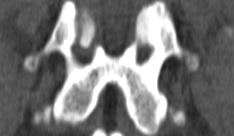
CT of the L4 vertebra, coronal slice.
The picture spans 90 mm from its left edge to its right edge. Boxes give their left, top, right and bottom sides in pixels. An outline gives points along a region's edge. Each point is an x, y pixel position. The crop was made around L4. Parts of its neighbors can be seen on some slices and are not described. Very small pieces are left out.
Of L4, the slice shows both superior articular processes, both laminae with the pars regions and both inferior articular processes.
Position of the right superior articular process of L4: box left=53, top=0, right=79, bottom=46.
The left superior articular process of L4 is at box left=136, top=1, right=175, bottom=48.
The right lamina and pars region of L4 is at outline (53, 33) (59, 45) (74, 44) (72, 48) (74, 56) (82, 65) (91, 61) (96, 45) (102, 46) (108, 55) (112, 56) (111, 83) (102, 91) (96, 108) (87, 119) (81, 117) (72, 97) (64, 90) (60, 90) (66, 77) (66, 64) (61, 54) (56, 51) (46, 55) (41, 59) (35, 72) (24, 69) (25, 58) (28, 55) (40, 53).
The left lamina and pars region of L4 is at outline (175, 30) (179, 44) (190, 56) (198, 57) (199, 66) (197, 69) (189, 69) (183, 57) (172, 56) (167, 59) (159, 77) (161, 92) (153, 93) (141, 105) (133, 121) (126, 111) (120, 89) (115, 83) (111, 83) (112, 57) (120, 56) (137, 38) (139, 41) (137, 60) (142, 63) (150, 55) (151, 48) (148, 44) (167, 47) (173, 41).
Right inferior articular process of L4: box left=52, top=90, right=84, bottom=125.
Position of the left inferior articular process of L4: box left=134, top=92, right=169, bottom=135.